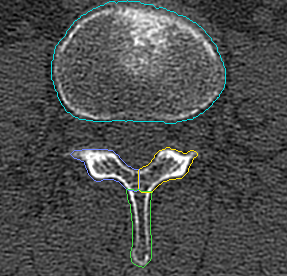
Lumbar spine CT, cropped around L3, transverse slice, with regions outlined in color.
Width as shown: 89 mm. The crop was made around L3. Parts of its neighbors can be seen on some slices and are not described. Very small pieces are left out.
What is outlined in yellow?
The left lamina of L3.
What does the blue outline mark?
The right lamina of L3.
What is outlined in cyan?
The vertebral body of L3.
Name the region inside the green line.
The spinous process of L3.